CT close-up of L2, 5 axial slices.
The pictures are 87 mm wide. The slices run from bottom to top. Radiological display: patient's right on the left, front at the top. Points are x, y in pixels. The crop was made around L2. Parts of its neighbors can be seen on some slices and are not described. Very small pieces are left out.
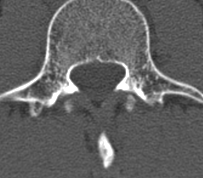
Image 1, axial, parts of L2: right inferior articular process of L2 at (68, 105); left inferior articular process of L2 at (130, 103); spinous process of L2 at (105, 148).
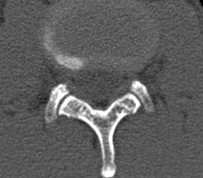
Image 2, axial, parts of L2: right lamina of L2 at (81, 110); left lamina of L2 at (121, 107); right inferior articular process of L2 at (64, 108); left inferior articular process of L2 at (136, 101); spinous process of L2 at (104, 130).
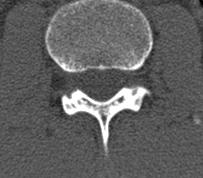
Image 3, axial, parts of L2: vertebral body of L2 at (83, 35); right lamina of L2 at (78, 101); left lamina of L2 at (127, 98); spinous process of L2 at (103, 125).
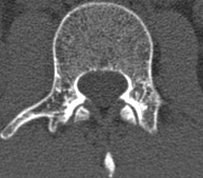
Image 4, axial, parts of L2: vertebral body of L2 at (98, 36); right pedicle of L2 at (61, 82); left pedicle of L2 at (144, 80); right transverse process of L2 at (38, 110); right superior articular process of L2 at (65, 110); left superior articular process of L2 at (135, 99); right lamina and pars region of L2 at (54, 98); left lamina and pars region of L2 at (150, 94).
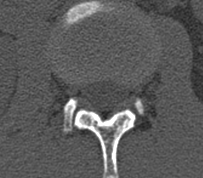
Image 5, axial, parts of L2: vertebral body of L2 at (75, 14); right superior articular process of L2 at (69, 108); left superior articular process of L2 at (138, 103).
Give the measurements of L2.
Summary: On image 4 the right pedicle is about 11 mm wide and the left pedicle about 12 mm. The interpedicular distance on image 4 is about 21 mm. The body is about 44 mm wide and 29 mm deep at mid-height.